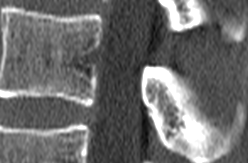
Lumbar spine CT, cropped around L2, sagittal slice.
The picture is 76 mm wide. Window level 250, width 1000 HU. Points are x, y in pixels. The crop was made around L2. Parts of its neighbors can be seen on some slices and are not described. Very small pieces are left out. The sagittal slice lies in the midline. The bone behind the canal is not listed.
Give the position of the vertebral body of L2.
(41, 55).
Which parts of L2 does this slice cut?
The vertebral body.